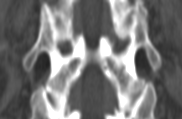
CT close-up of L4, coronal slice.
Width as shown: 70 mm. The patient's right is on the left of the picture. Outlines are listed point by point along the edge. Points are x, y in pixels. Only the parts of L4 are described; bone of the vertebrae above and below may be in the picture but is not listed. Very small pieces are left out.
The slice cuts L4 through both superior articular processes, both laminae with the pars regions and both inferior articular processes.
Right superior articular process of L4: outline 42,2 50,4 57,14 63,35 58,43 44,43 38,39.
Position of the left superior articular process of L4: outline 135,0 143,0 149,11 149,37 144,42 129,41 127,35 131,20 131,6.
Right lamina and pars region of L4: outline 78,34 84,36 86,44 92,52 92,60 86,66 78,81 73,85 69,98 64,91 58,87 46,85 50,65 46,53 44,52 39,57 30,72 23,68 22,58 37,38 45,43 57,43 60,41 61,51 68,54 71,50 70,38.
Position of the left lamina and pars region of L4: outline 102,35 110,38 117,53 123,51 129,41 143,42 149,37 160,53 161,68 153,72 144,51 141,49 136,55 136,67 143,82 127,85 117,98 113,87 104,77 98,64 92,60 92,52 96,50.
Position of the right inferior articular process of L4: outline 47,85 59,87 68,95 68,107 64,112 57,112 53,108.
Position of the left inferior articular process of L4: outline 133,82 143,83 134,100 133,109 123,113 118,108 117,98 120,91.